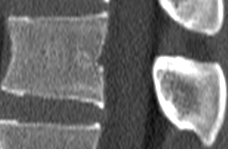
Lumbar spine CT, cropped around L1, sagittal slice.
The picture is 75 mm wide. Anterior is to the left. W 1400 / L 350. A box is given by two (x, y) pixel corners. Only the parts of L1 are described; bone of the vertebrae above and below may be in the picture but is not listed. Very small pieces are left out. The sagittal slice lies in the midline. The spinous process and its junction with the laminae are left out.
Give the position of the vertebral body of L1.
Box (0, 11)-(110, 109).
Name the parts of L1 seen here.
The vertebral body.
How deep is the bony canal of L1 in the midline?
The bony canal measures about 16 mm from front to back in the midline.